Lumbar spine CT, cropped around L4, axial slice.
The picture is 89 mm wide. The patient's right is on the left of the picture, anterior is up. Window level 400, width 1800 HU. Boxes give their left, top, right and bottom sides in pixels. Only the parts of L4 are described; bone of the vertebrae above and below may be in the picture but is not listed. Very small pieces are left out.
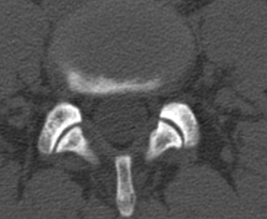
The right lamina of L4 appears in 2 pieces: box left=76, top=140, right=97, bottom=164; box left=114, top=155, right=126, bottom=168.
Left lamina of L4: box left=145, top=130, right=166, bottom=161.
The right inferior articular process of L4 is at box left=55, top=126, right=85, bottom=153.
The left inferior articular process of L4 is at box left=155, top=120, right=183, bottom=149.
Position of the spinous process of L4: box left=114, top=167, right=136, bottom=218.
- Parts of L4 on this slice: both laminae, both inferior articular processes and the spinous process.